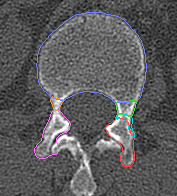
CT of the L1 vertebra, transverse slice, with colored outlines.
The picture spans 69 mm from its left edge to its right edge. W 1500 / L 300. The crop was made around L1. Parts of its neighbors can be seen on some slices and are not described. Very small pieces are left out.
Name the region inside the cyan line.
The left lamina and pars region of L1.
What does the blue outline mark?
The vertebral body of L1.
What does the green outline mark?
The left pedicle of L1.
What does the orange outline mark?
The right pedicle of L1.
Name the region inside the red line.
The left superior articular process of L1.
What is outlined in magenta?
The right superior articular process of L1.